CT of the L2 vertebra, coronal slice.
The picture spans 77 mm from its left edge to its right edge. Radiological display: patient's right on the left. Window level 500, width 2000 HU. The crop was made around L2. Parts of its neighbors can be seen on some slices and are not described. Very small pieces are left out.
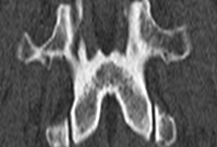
Findings: Of L2, the slice shows both transverse processes, both superior articular processes, both laminae with the pars regions and both inferior articular processes.